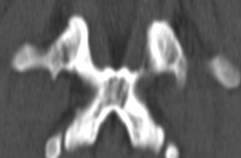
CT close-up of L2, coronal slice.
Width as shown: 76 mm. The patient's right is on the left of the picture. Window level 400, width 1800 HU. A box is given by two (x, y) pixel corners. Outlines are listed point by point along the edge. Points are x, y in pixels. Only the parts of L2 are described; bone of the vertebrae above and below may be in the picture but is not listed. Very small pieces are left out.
Findings: Parts of L2 on this slice: both transverse processes, both superior articular processes, both laminae with the pars regions and both inferior articular processes.
Right transverse process of L2: box (10, 43)-(52, 72).
Position of the left transverse process of L2: box (206, 56)-(240, 87).
Position of the right superior articular process of L2: box (58, 15)-(89, 49).
Position of the left superior articular process of L2: box (146, 18)-(180, 60).
Position of the right lamina and pars region of L2: outline (56, 40) (70, 49) (90, 47) (93, 60) (99, 67) (109, 65) (117, 68) (117, 115) (109, 116) (95, 144) (87, 144) (81, 124) (75, 116) (77, 109) (83, 109) (92, 98) (89, 86) (74, 73) (62, 72) (58, 78) (51, 78) (46, 69) (51, 46).
Position of the left lamina and pars region of L2: outline (179, 42) (189, 62) (186, 83) (181, 85) (171, 74) (162, 73) (145, 78) (138, 84) (140, 95) (148, 103) (154, 121) (148, 129) (144, 147) (133, 147) (125, 127) (116, 116) (117, 69) (123, 65) (133, 70) (143, 65) (146, 68) (147, 53) (158, 59) (168, 60) (178, 51).
The right inferior articular process of L2 is at box (64, 117)-(87, 151).
Position of the left inferior articular process of L2: box (143, 121)-(166, 154).